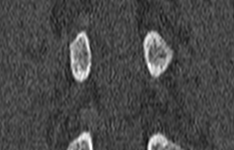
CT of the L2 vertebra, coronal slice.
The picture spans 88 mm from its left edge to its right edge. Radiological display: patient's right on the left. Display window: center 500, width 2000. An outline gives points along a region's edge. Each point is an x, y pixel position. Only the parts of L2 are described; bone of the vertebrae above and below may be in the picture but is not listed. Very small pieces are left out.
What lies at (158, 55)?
The left pedicle of L2.
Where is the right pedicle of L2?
Outline 79,33 87,34 92,51 91,73 83,82 73,78 69,66 69,43.
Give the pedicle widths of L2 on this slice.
Widths on this slice: right pedicle about 9 mm, left pedicle about 12 mm.